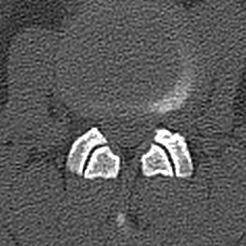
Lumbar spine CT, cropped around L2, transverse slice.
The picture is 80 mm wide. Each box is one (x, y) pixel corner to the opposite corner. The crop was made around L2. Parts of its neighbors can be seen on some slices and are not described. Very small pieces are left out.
- Of L2, the slice shows both laminae and both inferior articular processes.
Right lamina of L2: box (96, 150) to (121, 179).
Position of the left lamina of L2: box (140, 152) to (156, 177).
Right inferior articular process of L2: box (82, 147) to (110, 179).
The left inferior articular process of L2 is at box (146, 144) to (174, 177).